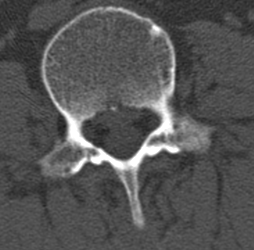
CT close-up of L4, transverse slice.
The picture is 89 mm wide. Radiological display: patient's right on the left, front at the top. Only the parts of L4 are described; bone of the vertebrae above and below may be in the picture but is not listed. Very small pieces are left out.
The slice cuts L4 through the vertebral body, both pedicles, the left transverse process, both laminae with the pars regions and the spinous process. Widths on this slice: right pedicle about 6 mm, left pedicle about 7 mm.